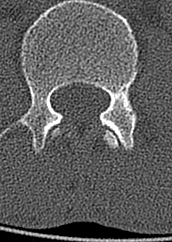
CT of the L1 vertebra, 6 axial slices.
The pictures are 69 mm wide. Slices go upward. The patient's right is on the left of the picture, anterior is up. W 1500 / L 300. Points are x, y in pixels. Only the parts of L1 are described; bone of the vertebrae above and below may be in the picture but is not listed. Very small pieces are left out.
Image 1, axial, parts of L1: left inferior articular process of L1 at (110, 138).
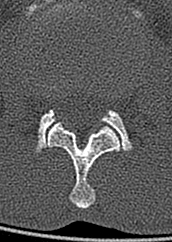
Image 2, axial, parts of L1: right lamina of L1 at (68, 142); left lamina of L1 at (98, 143); right inferior articular process of L1 at (54, 135); left inferior articular process of L1 at (112, 136); spinous process of L1 at (83, 195).
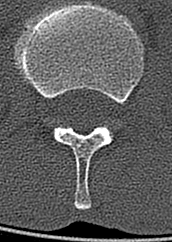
Image 3, axial, parts of L1: vertebral body of L1 at (66, 46); right lamina of L1 at (67, 136); left lamina of L1 at (99, 137); spinous process of L1 at (82, 200).
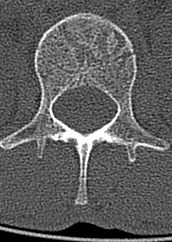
Image 4, axial, parts of L1: vertebral body of L1 at (82, 50); right pedicle of L1 at (45, 109); left pedicle of L1 at (124, 109); right transverse process of L1 at (15, 139); left transverse process of L1 at (148, 140); left superior articular process of L1 at (130, 155); right lamina and pars region of L1 at (41, 130); left lamina and pars region of L1 at (127, 132); spinous process of L1 at (81, 198).
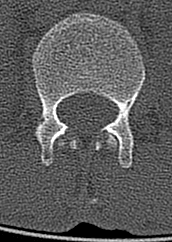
Image 5, axial, parts of L1: vertebral body of L1 at (84, 52); right pedicle of L1 at (48, 109); left pedicle of L1 at (123, 109); right superior articular process of L1 at (55, 129); left superior articular process of L1 at (119, 128); right lamina and pars region of L1 at (41, 125).
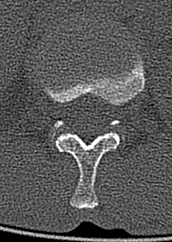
Image 6, axial, parts of L1: right superior articular process of L1 at (58, 124).
Summary: Widths on image 4: right pedicle about 6 mm, left pedicle about 6 mm. The interpedicular distance on image 4 is about 25 mm. Midline anteroposterior diameter of the bony canal: about 18 mm. The body is about 42 mm wide and 30 mm deep at mid-height.